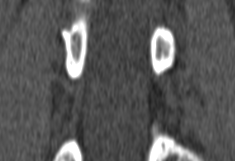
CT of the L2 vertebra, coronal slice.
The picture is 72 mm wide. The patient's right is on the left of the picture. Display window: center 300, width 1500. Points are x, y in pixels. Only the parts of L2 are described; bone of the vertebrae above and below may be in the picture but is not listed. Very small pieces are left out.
Parts of L2 on this slice: the vertebral body and both pedicles. Widths on this slice: right pedicle about 8 mm, left pedicle about 8 mm. On this slice the pedicles lie about 19 mm apart.
{"vertebral body of L2": "(81, 22)", "right pedicle of L2": "(75, 41)", "left pedicle of L2": "(162, 47)"}